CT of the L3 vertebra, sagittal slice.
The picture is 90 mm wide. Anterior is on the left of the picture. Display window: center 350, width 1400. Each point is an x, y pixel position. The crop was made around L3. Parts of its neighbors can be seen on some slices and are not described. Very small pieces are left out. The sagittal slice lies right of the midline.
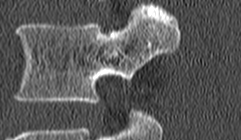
The slice cuts L3 through the vertebral body, the right pedicle, the right superior articular process and the right lamina and pars region.
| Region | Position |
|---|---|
| vertebral body of L3 | (61, 64) |
| right pedicle of L3 | (112, 52) |
| right superior articular process of L3 | (158, 30) |
| right lamina and pars region of L3 | (137, 56) |